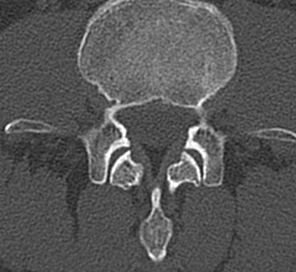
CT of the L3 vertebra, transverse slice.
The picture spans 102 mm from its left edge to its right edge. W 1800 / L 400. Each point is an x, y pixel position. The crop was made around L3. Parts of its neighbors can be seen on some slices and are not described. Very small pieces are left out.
The slice cuts L3 through both laminae, both inferior articular processes and the spinous process.
Right lamina of L3, in 2 parts: (134, 178); (154, 194).
Position of the left lamina of L3: (174, 179).
Position of the right inferior articular process of L3: (123, 165).
The left inferior articular process of L3 is at (189, 169).
The spinous process of L3 is at (156, 231).